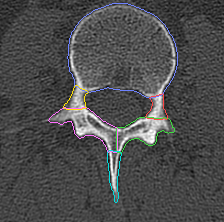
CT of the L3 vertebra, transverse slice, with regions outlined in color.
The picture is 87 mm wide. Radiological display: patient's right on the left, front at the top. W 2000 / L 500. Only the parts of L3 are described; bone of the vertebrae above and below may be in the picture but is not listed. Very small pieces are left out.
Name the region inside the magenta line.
The right lamina and pars region of L3.
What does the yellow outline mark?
The right pedicle of L3.
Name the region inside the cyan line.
The spinous process of L3.
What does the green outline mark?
The left lamina and pars region of L3.
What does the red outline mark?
The left pedicle of L3.
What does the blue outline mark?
The vertebral body of L3.